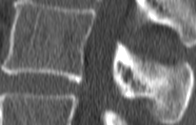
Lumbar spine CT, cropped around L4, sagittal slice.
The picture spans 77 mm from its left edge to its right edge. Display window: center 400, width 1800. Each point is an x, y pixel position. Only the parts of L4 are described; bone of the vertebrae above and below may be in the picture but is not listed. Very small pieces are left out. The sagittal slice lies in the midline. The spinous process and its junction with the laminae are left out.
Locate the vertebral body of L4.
(45, 39).
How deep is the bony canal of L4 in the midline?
Midline anteroposterior diameter of the bony canal: about 11 mm.